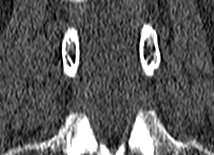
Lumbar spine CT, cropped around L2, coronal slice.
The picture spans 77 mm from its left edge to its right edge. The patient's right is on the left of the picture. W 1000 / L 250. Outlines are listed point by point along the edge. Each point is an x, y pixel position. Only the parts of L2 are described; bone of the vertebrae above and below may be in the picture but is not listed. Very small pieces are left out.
Right pedicle of L2: outline 68,28 75,28 79,38 80,65 73,78 64,75 61,63 61,42.
Position of the left pedicle of L2: outline 143,24 150,24 157,31 161,53 160,67 151,77 143,74 139,60 139,40.
- The slice cuts L2 through both pedicles.
- Widths on this slice: right pedicle about 7 mm, left pedicle about 8 mm.
- On this slice the pedicles lie about 21 mm apart.